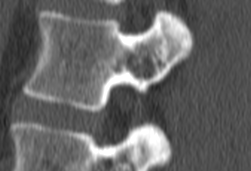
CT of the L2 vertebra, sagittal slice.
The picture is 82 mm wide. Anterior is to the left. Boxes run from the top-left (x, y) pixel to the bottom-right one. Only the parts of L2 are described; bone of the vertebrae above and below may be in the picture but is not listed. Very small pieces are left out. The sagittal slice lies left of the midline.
- The slice cuts L2 through the vertebral body, the left pedicle, the left superior articular process and the left lamina and pars region.
Position of the vertebral body of L2: box (22, 9) to (124, 112).
The left pedicle of L2 is at box (113, 32) to (140, 89).
Position of the left superior articular process of L2: box (146, 11) to (194, 64).
Left lamina and pars region of L2: box (137, 32) to (176, 93).